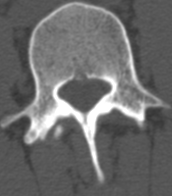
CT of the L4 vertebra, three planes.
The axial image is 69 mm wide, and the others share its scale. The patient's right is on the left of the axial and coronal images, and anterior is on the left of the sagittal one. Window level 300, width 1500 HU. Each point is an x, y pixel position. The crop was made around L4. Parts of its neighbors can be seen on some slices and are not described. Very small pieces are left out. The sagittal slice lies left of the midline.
Image 1, axial, parts of L4: vertebral body of L4 at (76, 41); right pedicle of L4 at (45, 93); left pedicle of L4 at (126, 83); right transverse process of L4 at (6, 121); left transverse process of L4 at (151, 100); right superior articular process of L4 at (39, 128); right lamina and pars region of L4 at (50, 113); left lamina and pars region of L4 at (134, 107); spinous process of L4 at (90, 137).
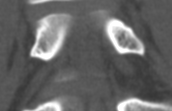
Image 2, coronal, parts of L4: vertebral body of L4 at (56, 25); right pedicle of L4 at (45, 48); left pedicle of L4 at (122, 37).
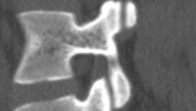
Image 3, sagittal, parts of L4: vertebral body of L4 at (47, 55); left pedicle of L4 at (84, 36); left superior articular process of L4 at (109, 18); left lamina and pars region of L4 at (106, 46); left inferior articular process of L4 at (120, 85).
Summary: Widths on image 1: right pedicle about 9 mm, left pedicle about 12 mm. The interpedicular distance on image 1 is about 20 mm.